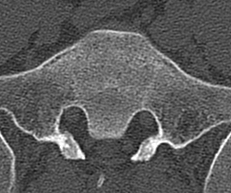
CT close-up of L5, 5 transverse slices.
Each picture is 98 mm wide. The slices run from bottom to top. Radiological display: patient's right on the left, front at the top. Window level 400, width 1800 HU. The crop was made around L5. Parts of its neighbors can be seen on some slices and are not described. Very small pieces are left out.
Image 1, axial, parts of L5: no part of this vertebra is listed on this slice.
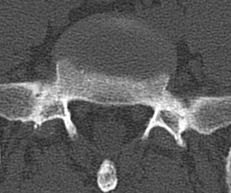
Image 2, axial, parts of L5: the spinous process.
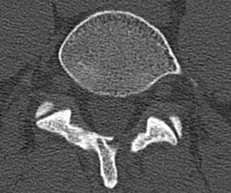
Image 3, axial, parts of L5: the vertebral body, both laminae, both inferior articular processes and the spinous process.
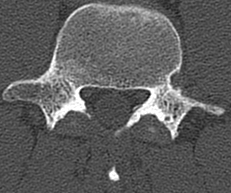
Image 4, axial, parts of L5: the vertebral body, both pedicles, both transverse processes, the left superior articular process and both laminae with the pars regions.
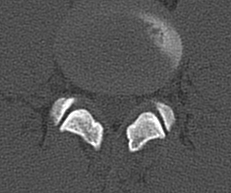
Image 5, axial, parts of L5: both superior articular processes.
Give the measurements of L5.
- The bony canal measures about 16 mm from front to back in the midline.
- The body is about 58 mm wide and 36 mm deep at mid-height.